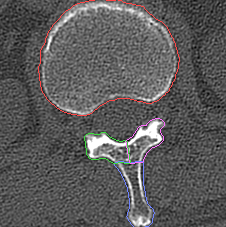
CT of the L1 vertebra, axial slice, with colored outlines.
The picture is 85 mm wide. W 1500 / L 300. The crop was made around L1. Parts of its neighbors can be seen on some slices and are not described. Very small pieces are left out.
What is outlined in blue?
The spinous process of L1.
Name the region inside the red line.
The vertebral body of L1.
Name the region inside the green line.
The right lamina of L1.
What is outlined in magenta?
The left lamina of L1.